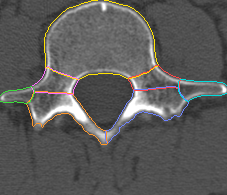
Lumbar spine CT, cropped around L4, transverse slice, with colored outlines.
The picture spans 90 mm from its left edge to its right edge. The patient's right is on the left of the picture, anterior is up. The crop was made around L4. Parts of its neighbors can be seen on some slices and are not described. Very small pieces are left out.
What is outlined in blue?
The left lamina and pars region of L4.
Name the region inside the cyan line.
The left transverse process of L4.
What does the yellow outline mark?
The vertebral body of L4.
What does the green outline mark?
The right transverse process of L4.
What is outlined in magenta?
The right pedicle of L4.
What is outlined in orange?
The right lamina and pars region of L4.
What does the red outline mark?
The left pedicle of L4.